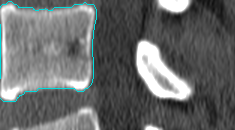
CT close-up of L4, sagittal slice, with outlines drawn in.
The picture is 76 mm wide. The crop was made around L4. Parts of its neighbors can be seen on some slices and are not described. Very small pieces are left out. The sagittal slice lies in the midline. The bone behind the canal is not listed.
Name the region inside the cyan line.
The vertebral body of L4.